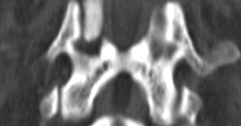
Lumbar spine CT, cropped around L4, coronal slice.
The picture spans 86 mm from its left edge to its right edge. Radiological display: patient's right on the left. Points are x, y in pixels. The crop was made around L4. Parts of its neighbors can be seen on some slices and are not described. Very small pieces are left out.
- Of L4, the slice shows the left transverse process, both superior articular processes, both laminae with the pars regions and both inferior articular processes.
The left transverse process of L4 is at (226, 52).
Right superior articular process of L4: (70, 31).
Position of the left superior articular process of L4: (172, 27).
Position of the right lamina and pars region of L4: (91, 73).
Position of the left lamina and pars region of L4: (151, 74).
Right inferior articular process of L4: (74, 105).
The left inferior articular process of L4 is at (163, 109).